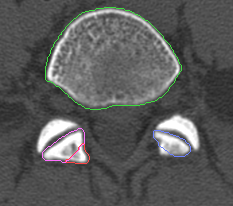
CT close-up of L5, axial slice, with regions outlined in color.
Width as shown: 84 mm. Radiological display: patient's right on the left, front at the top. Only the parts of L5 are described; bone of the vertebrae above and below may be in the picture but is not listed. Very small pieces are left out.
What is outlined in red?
The right lamina of L5.
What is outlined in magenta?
The right inferior articular process of L5.
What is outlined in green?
The vertebral body of L5.
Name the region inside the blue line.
The left inferior articular process of L5.